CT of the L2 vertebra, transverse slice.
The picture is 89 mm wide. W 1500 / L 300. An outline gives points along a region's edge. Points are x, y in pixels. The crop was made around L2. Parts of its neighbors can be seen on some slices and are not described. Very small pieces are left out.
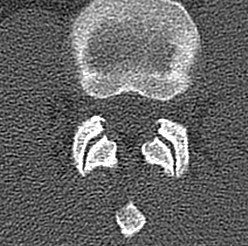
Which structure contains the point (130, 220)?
The spinous process of L2.
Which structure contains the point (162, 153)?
The left inferior articular process of L2.
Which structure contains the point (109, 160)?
The right lamina of L2.
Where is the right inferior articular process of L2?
Outline 103,136 107,136 110,142 98,167 82,176 79,170 85,163 89,148.
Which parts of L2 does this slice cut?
Both laminae, both inferior articular processes and the spinous process.